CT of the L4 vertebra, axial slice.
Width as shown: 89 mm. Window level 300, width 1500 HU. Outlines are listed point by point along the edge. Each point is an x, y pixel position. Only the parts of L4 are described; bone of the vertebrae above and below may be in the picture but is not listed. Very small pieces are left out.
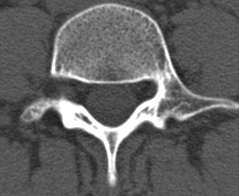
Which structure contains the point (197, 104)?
The left transverse process of L4.
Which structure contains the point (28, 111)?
The right transverse process of L4.
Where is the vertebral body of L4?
Outline 100,1 133,5 155,17 177,73 136,85 95,86 50,70 58,25.
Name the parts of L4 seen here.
The vertebral body, both pedicles, both transverse processes, both laminae with the pars regions and the spinous process.